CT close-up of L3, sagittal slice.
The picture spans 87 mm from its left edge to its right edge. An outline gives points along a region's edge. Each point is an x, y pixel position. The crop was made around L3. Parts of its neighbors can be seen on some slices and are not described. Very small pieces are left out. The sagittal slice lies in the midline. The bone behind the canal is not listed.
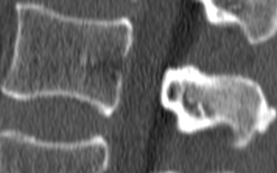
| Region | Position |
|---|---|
| vertebral body of L3 | outline 16,2 39,2 76,18 132,18 136,35 115,114 106,117 75,98 14,101 1,93 14,51 |
Of L3, the slice shows the vertebral body. The body is about 32 mm high at the front, 26 mm centrally and 32 mm at the back. The bony canal measures about 12 mm from front to back in the midline.